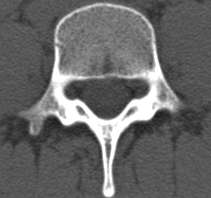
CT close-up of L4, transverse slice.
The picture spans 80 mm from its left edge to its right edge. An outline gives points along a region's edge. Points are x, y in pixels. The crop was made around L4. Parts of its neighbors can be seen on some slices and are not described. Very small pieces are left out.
Parts of L4 on this slice: the vertebral body, both pedicles, both transverse processes, both laminae with the pars regions and the spinous process. Widths on this slice: right pedicle about 7 mm, left pedicle about 6 mm. On this slice the pedicles lie about 30 mm apart.
Position of the vertebral body of L4: outline 97,0 130,5 150,20 163,71 143,81 82,83 51,72 56,22.
Right pedicle of L4: outline 52,72 71,81 65,92 68,97 79,101 63,104 51,102 37,104 49,84.
Left pedicle of L4: outline 158,72 162,73 173,92 172,97 145,97 149,84 144,80.
The right transverse process of L4 is at outline 35,105 37,105 37,110 35,114 29,119 25,117 21,117 18,115 20,112 25,111.
The left transverse process of L4 is at outline 174,94 189,107 181,112 176,112 176,108 173,100.
The right lamina and pars region of L4 is at outline 80,100 85,102 97,115 107,118 107,144 100,145 84,124 77,123 64,127 53,116 50,116 45,121 39,135 31,136 29,134 29,118 35,113 37,104 43,102 62,104.
The left lamina and pars region of L4 is at outline 141,97 172,97 176,113 174,115 166,110 160,110 149,122 132,124 122,134 117,144 107,145 107,118 113,118 132,99.
Position of the spinous process of L4: outline 102,144 117,144 117,155 114,162 115,196 112,197 105,197 102,195 103,177 100,146.